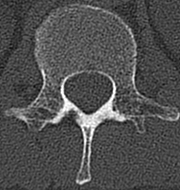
Lumbar spine CT, cropped around L1, three planes.
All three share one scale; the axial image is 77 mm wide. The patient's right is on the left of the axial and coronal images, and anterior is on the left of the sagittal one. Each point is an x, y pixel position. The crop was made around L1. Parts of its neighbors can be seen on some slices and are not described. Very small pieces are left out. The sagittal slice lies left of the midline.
Image 1, axial, parts of L1: vertebral body of L1 at (74, 39); right pedicle of L1 at (47, 91); left pedicle of L1 at (131, 91); right transverse process of L1 at (23, 113); left transverse process of L1 at (168, 113); right lamina and pars region of L1 at (43, 111); left lamina and pars region of L1 at (135, 110); spinous process of L1 at (83, 176).
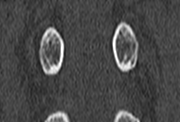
Image 2, coronal, parts of L1: right pedicle of L1 at (51, 49); left pedicle of L1 at (125, 46).
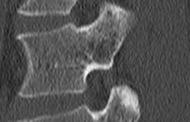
Image 3, sagittal, parts of L1: vertebral body of L1 at (55, 59); left pedicle of L1 at (90, 33); left superior articular process of L1 at (115, 20); left lamina and pars region of L1 at (108, 47).
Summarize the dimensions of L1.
Summary: On image 1 the right pedicle is about 6 mm wide and the left pedicle about 10 mm. On image 1 the pedicles lie about 21 mm apart. The bony canal measures about 16 mm from front to back in the midline.